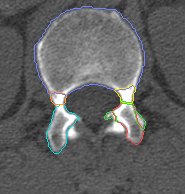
Lumbar spine CT, cropped around L1, transverse slice, with outlines drawn in.
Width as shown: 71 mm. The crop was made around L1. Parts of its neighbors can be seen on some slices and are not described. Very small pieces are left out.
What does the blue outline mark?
The vertebral body of L1.
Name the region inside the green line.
The left lamina and pars region of L1.
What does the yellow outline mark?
The left pedicle of L1.
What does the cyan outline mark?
The right superior articular process of L1.
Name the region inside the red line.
The left superior articular process of L1.
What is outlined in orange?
The right pedicle of L1.